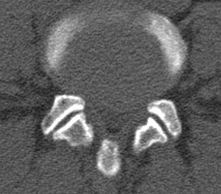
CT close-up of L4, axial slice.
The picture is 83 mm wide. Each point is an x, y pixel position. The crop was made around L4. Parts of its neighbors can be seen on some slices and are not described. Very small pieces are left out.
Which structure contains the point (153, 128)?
The left inferior articular process of L4.
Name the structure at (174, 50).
The vertebral body of L4.
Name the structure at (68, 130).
The right inferior articular process of L4.
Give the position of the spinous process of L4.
(109, 164).
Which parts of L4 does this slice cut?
The vertebral body, both laminae, both inferior articular processes and the spinous process.